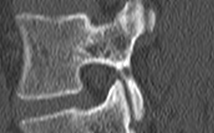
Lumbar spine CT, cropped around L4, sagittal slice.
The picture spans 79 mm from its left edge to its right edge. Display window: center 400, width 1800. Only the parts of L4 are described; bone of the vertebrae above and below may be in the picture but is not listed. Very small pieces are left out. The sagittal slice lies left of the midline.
Parts of L4 on this slice: the vertebral body, the left pedicle, the left superior articular process, the left lamina and pars region and the left inferior articular process.